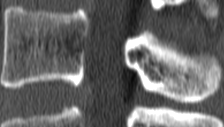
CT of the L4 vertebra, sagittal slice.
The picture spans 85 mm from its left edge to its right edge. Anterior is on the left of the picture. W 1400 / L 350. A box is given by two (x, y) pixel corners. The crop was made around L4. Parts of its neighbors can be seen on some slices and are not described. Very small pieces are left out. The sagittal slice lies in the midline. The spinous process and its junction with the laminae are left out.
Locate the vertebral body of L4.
Box (0, 7)-(91, 89).
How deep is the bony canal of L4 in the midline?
The bony canal measures about 14 mm from front to back in the midline.